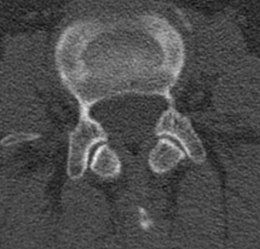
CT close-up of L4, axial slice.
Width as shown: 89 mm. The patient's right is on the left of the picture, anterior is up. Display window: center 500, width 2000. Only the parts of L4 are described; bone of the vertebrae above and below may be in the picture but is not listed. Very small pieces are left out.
Findings: Of L4, the slice shows the vertebral body, the right pedicle, the right transverse process and both superior articular processes.